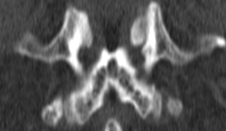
CT close-up of L4, coronal slice.
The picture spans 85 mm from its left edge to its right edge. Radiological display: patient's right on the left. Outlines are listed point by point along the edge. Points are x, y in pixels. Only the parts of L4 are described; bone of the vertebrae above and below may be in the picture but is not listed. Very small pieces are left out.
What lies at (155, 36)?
The left superior articular process of L4.
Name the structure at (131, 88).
The left lamina and pars region of L4.
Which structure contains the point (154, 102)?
The left inferior articular process of L4.
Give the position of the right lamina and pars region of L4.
Outline 56,36 56,40 62,49 76,50 80,48 79,57 86,71 95,62 100,48 106,47 114,52 114,90 107,94 103,108 96,111 89,119 83,119 78,110 72,91 75,84 78,83 78,78 68,64 64,60 59,60 52,64 43,62.